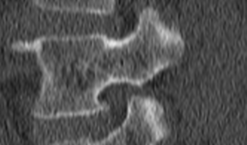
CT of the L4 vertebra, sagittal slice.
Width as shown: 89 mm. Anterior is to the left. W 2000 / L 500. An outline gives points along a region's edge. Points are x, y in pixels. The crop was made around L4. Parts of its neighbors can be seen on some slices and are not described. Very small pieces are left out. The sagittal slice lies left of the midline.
Vertebral body of L4: outline (98, 31) (116, 38) (105, 65) (109, 86) (102, 98) (108, 110) (96, 116) (35, 118) (32, 108) (40, 72) (32, 55) (16, 52) (11, 44) (40, 35).
Left pedicle of L4: outline (129, 35) (132, 43) (130, 85) (109, 85) (105, 70) (108, 50) (116, 38).
Position of the left superior articular process of L4: outline (149, 5) (180, 27) (186, 44) (183, 57) (173, 66) (146, 57) (129, 37) (138, 12).
Position of the left lamina and pars region of L4: outline (131, 41) (147, 57) (169, 63) (168, 68) (143, 88) (130, 85).
The slice cuts L4 through the vertebral body, the left pedicle, the left superior articular process and the left lamina and pars region.